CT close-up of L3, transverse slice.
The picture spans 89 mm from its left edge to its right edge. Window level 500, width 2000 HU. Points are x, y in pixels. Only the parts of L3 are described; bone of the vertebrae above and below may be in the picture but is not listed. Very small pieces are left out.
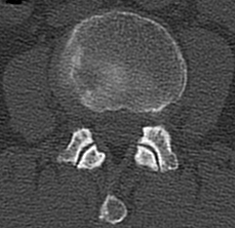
Parts of L3 on this slice: the vertebral body, both superior articular processes and the left lamina and pars region.
{"vertebral body of L3": "(116, 60)", "right superior articular process of L3": "(81, 137)", "left superior articular process of L3": "(156, 139)", "left lamina and pars region of L3": "(160, 127)"}